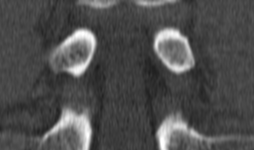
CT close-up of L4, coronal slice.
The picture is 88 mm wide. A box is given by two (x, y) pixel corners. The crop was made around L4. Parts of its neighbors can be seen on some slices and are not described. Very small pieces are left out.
The slice cuts L4 through both pedicles.
{"right pedicle of L4": "box (46, 28)-(98, 77)", "left pedicle of L4": "box (153, 27)-(197, 74)"}